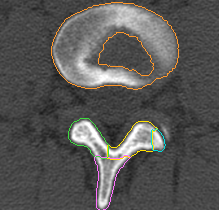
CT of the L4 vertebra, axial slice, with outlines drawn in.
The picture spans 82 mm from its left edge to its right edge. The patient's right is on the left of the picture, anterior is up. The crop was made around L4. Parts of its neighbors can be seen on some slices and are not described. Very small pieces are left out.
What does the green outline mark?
The right lamina of L4.
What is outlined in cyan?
The left inferior articular process of L4.
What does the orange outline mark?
The vertebral body of L4.
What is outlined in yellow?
The left lamina of L4.
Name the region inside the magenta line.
The spinous process of L4.